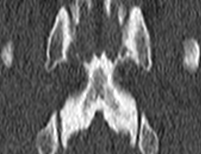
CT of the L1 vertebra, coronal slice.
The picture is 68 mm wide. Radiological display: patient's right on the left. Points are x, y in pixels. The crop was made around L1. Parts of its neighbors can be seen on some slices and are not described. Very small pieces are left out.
The right transverse process of L1 is at (7, 52).
Left transverse process of L1: (191, 53).
The right superior articular process of L1 is at (62, 35).
The left superior articular process of L1 is at (136, 34).
Right lamina and pars region of L1, in 2 parts: (52, 60); (82, 106).
The left lamina and pars region of L1 is at (115, 102).
Position of the right inferior articular process of L1: (67, 132).
Position of the left inferior articular process of L1: (130, 129).
- Parts of L1 on this slice: both transverse processes, both superior articular processes, both laminae with the pars regions and both inferior articular processes.